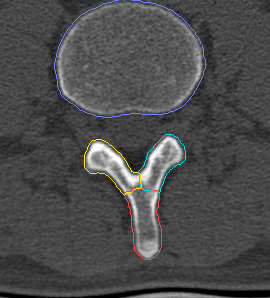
Lumbar spine CT, cropped around L4, axial slice, with regions outlined in color.
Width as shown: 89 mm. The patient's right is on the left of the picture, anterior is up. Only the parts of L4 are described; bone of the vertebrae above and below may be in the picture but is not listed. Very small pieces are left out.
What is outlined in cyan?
The left lamina of L4.
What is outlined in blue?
The vertebral body of L4.
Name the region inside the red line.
The spinous process of L4.
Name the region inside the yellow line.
The right lamina of L4.